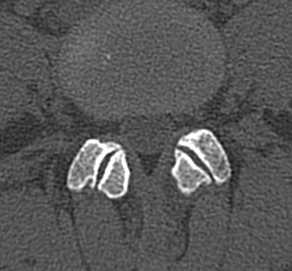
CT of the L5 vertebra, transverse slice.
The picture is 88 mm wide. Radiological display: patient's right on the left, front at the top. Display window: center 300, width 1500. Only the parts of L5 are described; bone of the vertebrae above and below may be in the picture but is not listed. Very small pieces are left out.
Findings: Of L5, the slice shows both superior articular processes.